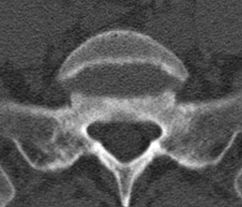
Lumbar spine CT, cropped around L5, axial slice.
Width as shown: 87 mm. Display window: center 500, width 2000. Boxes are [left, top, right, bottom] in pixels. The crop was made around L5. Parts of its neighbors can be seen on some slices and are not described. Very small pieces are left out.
Of L5, the slice shows the vertebral body.
Vertebral body of L5: box [55, 29, 190, 84].